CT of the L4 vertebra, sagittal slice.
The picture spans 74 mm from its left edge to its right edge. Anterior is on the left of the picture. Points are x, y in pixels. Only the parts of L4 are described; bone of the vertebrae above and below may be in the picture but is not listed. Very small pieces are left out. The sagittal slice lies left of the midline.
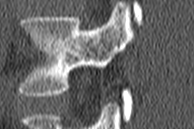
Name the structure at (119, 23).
The left superior articular process of L4.
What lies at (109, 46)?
The left lamina and pars region of L4.
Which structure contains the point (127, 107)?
The left inferior articular process of L4.
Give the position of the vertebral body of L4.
(58, 38).